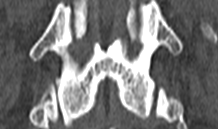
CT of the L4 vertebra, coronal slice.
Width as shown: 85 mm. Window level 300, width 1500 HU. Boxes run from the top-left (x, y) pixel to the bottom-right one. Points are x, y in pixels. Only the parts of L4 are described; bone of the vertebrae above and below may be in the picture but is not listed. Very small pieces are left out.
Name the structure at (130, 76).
The left lamina and pars region of L4.
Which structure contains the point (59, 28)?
The right superior articular process of L4.
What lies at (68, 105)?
The right inferior articular process of L4.
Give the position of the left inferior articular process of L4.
Box (134, 83) to (156, 120).
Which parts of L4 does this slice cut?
The left transverse process, both superior articular processes, both laminae with the pars regions and both inferior articular processes.